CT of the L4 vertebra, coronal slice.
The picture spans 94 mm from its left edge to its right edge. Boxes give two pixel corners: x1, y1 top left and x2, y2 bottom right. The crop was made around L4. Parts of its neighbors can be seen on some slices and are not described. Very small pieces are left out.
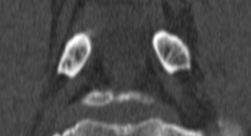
Parts of L4 on this slice: the vertebral body and both pedicles. On this slice the right pedicle is about 11 mm wide and the left pedicle about 13 mm. On this slice the pedicles lie about 24 mm apart.
{"vertebral body of L4": "box x1=81 y1=89 x2=153 y2=106", "right pedicle of L4": "box x1=56 y1=31 x2=93 y2=79", "left pedicle of L4": "box x1=152 y1=28 x2=192 y2=74"}